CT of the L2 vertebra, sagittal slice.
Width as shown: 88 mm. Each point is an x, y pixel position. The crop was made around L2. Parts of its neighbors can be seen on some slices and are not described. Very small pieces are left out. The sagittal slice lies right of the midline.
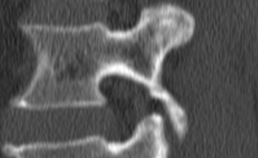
The slice cuts L2 through the vertebral body, the right pedicle, the right superior articular process, the right lamina and pars region and the right inferior articular process.
The vertebral body of L2 is at (70, 60).
Right pedicle of L2: (120, 50).
Right superior articular process of L2: (159, 24).
The right lamina and pars region of L2 is at (150, 60).
Position of the right inferior articular process of L2: (179, 125).